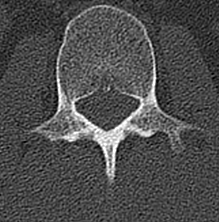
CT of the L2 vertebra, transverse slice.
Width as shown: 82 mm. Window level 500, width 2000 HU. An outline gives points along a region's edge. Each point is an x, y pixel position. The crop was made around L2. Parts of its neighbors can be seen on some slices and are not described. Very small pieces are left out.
Of L2, the slice shows the vertebral body, both pedicles, the left transverse process, both laminae with the pars regions and the spinous process. Widths on this slice: right pedicle about 8 mm, left pedicle about 7 mm. On this slice the pedicles lie about 22 mm apart.
Position of the vertebral body of L2: outline 98,4 124,8 145,23 155,48 156,90 78,101 57,95 55,58 66,23.
Right pedicle of L2: outline 58,95 68,99 78,99 77,108 80,115 54,117.
The left pedicle of L2 is at outline 154,90 162,111 131,114 138,104 138,101 133,96.
Left transverse process of L2: outline 178,120 183,120 186,123 189,123 193,126 198,127 201,130 188,131 182,135 181,130 179,128 179,122.
Right lamina and pars region of L2: outline 81,114 107,130 107,150 102,151 94,142 85,138 74,143 65,141 49,143 38,134 38,125 53,116 67,117.
Left lamina and pars region of L2: outline 158,111 164,111 178,119 182,132 180,153 174,153 167,136 160,131 149,139 138,135 128,135 117,150 107,150 107,129 111,129 130,114.
Position of the spinous process of L2: outline 114,149 117,150 117,171 112,187 109,187 102,151.